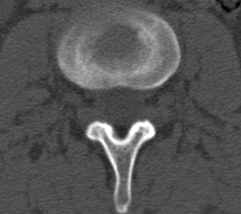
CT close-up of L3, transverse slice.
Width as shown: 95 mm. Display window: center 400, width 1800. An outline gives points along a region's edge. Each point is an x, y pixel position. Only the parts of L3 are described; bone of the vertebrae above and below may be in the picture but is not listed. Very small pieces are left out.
Of L3, the slice shows the vertebral body, both laminae and the spinous process.
{"vertebral body of L3": "outline 136,8 157,13 176,31 182,62 175,75 147,92 97,92 69,82 55,58 65,25 106,10, with a gap at outline 117,24 131,29 132,40 129,42 132,45 129,46 132,47 132,51 125,51 122,56 107,56 100,50 100,38 107,27", "right lamina of L3": "outline 96,119 113,125 117,136 123,140 123,153 105,153 98,143 86,139 83,134 86,125", "left lamina of L3": "outline 143,119 150,119 155,124 157,127 156,137 145,143 138,152 132,154 123,153 122,138 127,134 134,122", "spinous process of L3": "outline 108,152 138,152 133,175 133,199 126,213 117,213 114,208 114,173 106,155"}